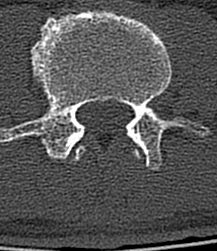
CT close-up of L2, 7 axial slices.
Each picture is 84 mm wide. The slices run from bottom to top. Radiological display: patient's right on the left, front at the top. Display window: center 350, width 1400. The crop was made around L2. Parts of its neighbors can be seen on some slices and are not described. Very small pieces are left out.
Image 1, axial, parts of L2: the right inferior articular process.
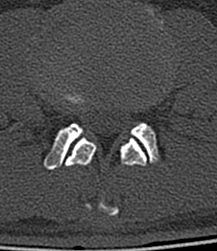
Image 2, axial, parts of L2: both laminae, both inferior articular processes and the spinous process.
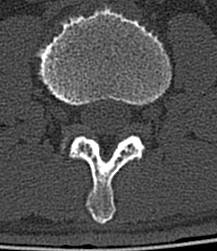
Image 3, axial, parts of L2: the vertebral body, both laminae and the spinous process.
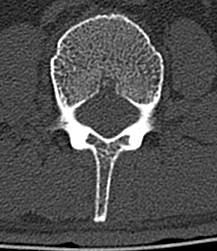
Image 4, axial, parts of L2: the vertebral body, both pedicles, both laminae with the pars regions and the spinous process.
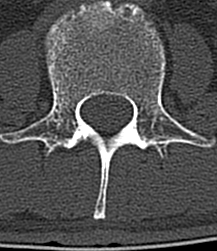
Image 5, axial, parts of L2: the vertebral body, both pedicles, both transverse processes, both laminae with the pars regions and the spinous process.
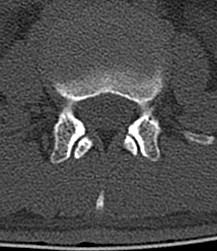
Image 6, axial, parts of L2: the vertebral body, both pedicles, the left transverse process, both superior articular processes, the left lamina and pars region and the spinous process.
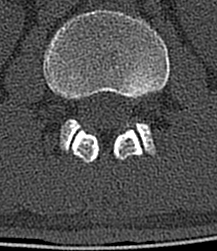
Image 7, axial, parts of L2: both superior articular processes.
Summary: On image 5 the right pedicle is about 11 mm wide and the left pedicle about 13 mm. On image 5 the pedicles lie about 20 mm apart. The bony canal measures about 15 mm from front to back in the midline. The body is about 45 mm wide and 31 mm deep at mid-height.